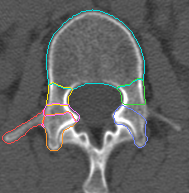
CT of the L2 vertebra, transverse slice, with colored outlines.
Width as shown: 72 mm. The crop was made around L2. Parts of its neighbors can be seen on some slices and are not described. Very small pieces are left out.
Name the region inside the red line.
The right transverse process of L2.
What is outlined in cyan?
The vertebral body of L2.
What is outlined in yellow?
The right pedicle of L2.
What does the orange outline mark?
The right superior articular process of L2.
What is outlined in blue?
The left superior articular process of L2.
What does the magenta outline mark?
The right lamina and pars region of L2.
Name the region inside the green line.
The left pedicle of L2.